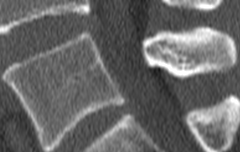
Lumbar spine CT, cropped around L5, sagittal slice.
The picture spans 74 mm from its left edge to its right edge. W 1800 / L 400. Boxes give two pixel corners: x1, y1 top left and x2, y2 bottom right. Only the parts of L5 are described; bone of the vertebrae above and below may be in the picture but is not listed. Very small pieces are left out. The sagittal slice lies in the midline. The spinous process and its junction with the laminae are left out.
{"vertebral body of L5": "box x1=0 y1=31 x2=127 y2=151"}
Parts of L5 on this slice: the vertebral body. The body is about 30 mm high at the front, 24 mm centrally and 26 mm at the back. The bony canal measures about 11 mm from front to back in the midline.